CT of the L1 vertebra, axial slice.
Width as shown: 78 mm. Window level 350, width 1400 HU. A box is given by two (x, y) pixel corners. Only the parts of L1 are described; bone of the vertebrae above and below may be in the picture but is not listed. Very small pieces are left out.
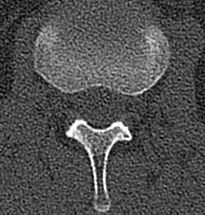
Position of the vertebral body of L1: box (30, 18)-(170, 97).
The right lamina of L1 is at box (66, 118)-(100, 150).
The left lamina of L1 is at box (99, 120)-(133, 150).
The spinous process of L1 is at box (86, 149)-(111, 213).
Of L1, the slice shows the vertebral body, both laminae and the spinous process.